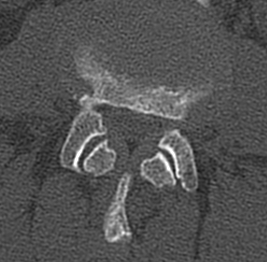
Lumbar spine CT, cropped around L3, axial slice.
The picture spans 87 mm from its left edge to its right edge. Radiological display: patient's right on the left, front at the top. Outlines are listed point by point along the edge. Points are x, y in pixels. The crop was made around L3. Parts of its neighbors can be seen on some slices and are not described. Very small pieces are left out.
The slice cuts L3 through both laminae, both inferior articular processes and the spinous process.
Right lamina of L3: outline 110,148 115,148 118,152 118,170 121,173 129,173 127,188 116,189 113,177 95,176 92,173.
Position of the left lamina of L3: outline 144,158 151,158 156,170 168,185 157,188 141,179 139,165.
Right inferior articular process of L3: outline 104,139 109,140 111,148 92,173 85,172 84,158 97,143.
Left inferior articular process of L3: outline 157,152 162,152 171,163 177,176 174,186 164,182 153,165 151,157.
The spinous process of L3 is at outline 122,187 129,187 125,205 132,237 124,244 112,244 104,237 104,217 114,191.